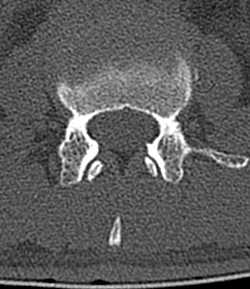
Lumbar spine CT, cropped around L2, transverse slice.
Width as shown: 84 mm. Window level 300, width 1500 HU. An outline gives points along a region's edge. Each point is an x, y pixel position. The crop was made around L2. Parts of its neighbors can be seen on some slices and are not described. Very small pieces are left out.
The vertebral body of L2 is at outline (177, 51) (186, 56) (197, 76) (192, 96) (180, 114) (154, 118) (119, 110) (91, 119) (72, 113) (57, 97) (56, 85) (63, 77) (91, 76) (105, 65) (161, 62).
The right pedicle of L2 is at outline (71, 114) (90, 118) (87, 133) (64, 134) (66, 121).
The left pedicle of L2 is at outline (173, 114) (180, 115) (183, 133) (159, 133) (155, 118).
The left transverse process of L2 is at outline (198, 145) (247, 157) (248, 165) (241, 169) (220, 166) (211, 159) (196, 153) (194, 148).
Position of the right superior articular process of L2: outline (84, 134) (97, 140) (99, 153) (88, 165) (81, 183) (61, 187) (59, 173) (67, 155) (68, 144) (73, 138).
Left superior articular process of L2: outline (157, 136) (170, 140) (184, 167) (184, 180) (178, 185) (162, 180) (155, 161) (147, 154) (145, 145).
Right lamina and pars region of L2: outline (70, 133) (87, 133) (80, 135) (69, 143) (67, 156) (61, 167) (60, 159) (57, 155) (57, 146) (64, 134).
Left lamina and pars region of L2: outline (159, 133) (183, 133) (186, 136) (194, 147) (194, 152) (185, 161) (184, 167) (170, 141) (162, 136) (158, 136).
The spinous process of L2 is at outline (119, 217) (122, 223) (122, 239) (119, 244) (112, 245) (109, 243) (109, 234).
Of L2, the slice shows the vertebral body, both pedicles, the left transverse process, both superior articular processes, both laminae with the pars regions and the spinous process. On this slice the right pedicle is about 7 mm wide and the left pedicle about 8 mm. The interpedicular distance on this slice is about 23 mm.